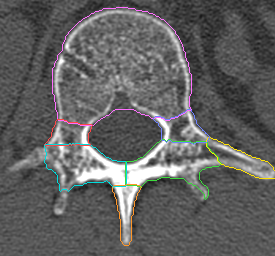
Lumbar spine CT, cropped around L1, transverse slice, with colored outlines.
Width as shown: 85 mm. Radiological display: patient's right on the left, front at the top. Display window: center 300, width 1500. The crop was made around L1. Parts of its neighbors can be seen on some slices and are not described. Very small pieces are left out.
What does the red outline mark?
The right pedicle of L1.
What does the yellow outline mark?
The left transverse process of L1.
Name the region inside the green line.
The left lamina and pars region of L1.
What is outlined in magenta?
The vertebral body of L1.
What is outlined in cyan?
The right lamina and pars region of L1.
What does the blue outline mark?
The left pedicle of L1.
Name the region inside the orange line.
The spinous process of L1.